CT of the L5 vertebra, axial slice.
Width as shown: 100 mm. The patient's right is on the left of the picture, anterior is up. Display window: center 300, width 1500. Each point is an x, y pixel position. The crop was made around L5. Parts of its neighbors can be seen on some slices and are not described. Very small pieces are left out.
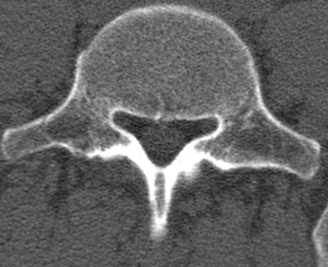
Parts of L5 on this slice: the vertebral body, both pedicles, both transverse processes, both laminae with the pars regions and the spinous process.
Vertebral body of L5: (170, 62).
The right pedicle of L5 is at (80, 109).
Position of the left pedicle of L5: (252, 118).
Right transverse process of L5: (18, 142).
Left transverse process of L5: (298, 156).
Right lamina and pars region of L5: (86, 143).
Left lamina and pars region of L5: (227, 152).
Spinous process of L5: (159, 201).